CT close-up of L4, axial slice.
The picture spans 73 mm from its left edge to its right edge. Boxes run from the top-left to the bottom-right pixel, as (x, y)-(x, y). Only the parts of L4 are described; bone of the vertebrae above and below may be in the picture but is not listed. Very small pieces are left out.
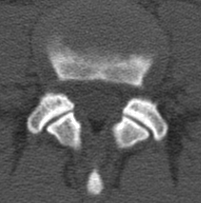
Of L4, the slice shows both laminae, both inferior articular processes and the spinous process.
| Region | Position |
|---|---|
| right lamina of L4 | box (58, 117)-(83, 149) |
| left lamina of L4 | box (110, 120)-(132, 149) |
| right inferior articular process of L4 | box (45, 112)-(76, 142) |
| left inferior articular process of L4 | box (117, 116)-(150, 146) |
| spinous process of L4 | box (84, 164)-(104, 195) |